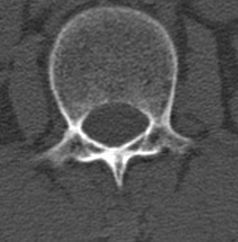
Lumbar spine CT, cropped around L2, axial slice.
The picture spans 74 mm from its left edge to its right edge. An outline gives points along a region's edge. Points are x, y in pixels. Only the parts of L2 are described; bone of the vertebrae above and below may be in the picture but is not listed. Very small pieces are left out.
Parts of L2 on this slice: the vertebral body, both pedicles, both laminae with the pars regions and the spinous process.
Position of the vertebral body of L2: outline (97, 6) (138, 9) (166, 25) (179, 57) (174, 105) (143, 115) (129, 107) (102, 108) (87, 118) (59, 112) (48, 82) (53, 39) (71, 15).
The right pedicle of L2 is at outline (64, 116) (85, 117) (86, 121) (83, 125) (85, 134) (70, 133) (66, 135) (64, 133) (67, 124).
The left pedicle of L2 is at outline (171, 103) (174, 105) (174, 131) (148, 132) (145, 130) (147, 119) (144, 113) (157, 110).
Position of the right lamina and pars region of L2: outline (64, 133) (86, 133) (111, 146) (119, 144) (121, 166) (109, 167) (102, 162) (77, 163) (72, 160) (62, 168) (55, 168) (43, 154).
Left lamina and pars region of L2: outline (143, 130) (183, 133) (189, 144) (187, 153) (176, 155) (166, 149) (155, 157) (137, 157) (121, 166) (119, 144).
Spinous process of L2: outline (125, 165) (124, 185) (117, 189) (109, 167).